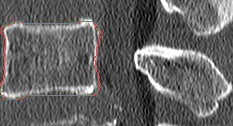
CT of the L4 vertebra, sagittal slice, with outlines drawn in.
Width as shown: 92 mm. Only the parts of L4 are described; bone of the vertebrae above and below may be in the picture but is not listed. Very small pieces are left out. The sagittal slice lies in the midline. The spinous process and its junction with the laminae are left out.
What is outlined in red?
The vertebral body of L4.